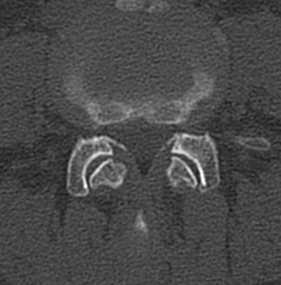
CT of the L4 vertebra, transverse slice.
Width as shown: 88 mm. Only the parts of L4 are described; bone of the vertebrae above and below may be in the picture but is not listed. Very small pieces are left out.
Parts of L4 on this slice: both laminae, both inferior articular processes and the spinous process.